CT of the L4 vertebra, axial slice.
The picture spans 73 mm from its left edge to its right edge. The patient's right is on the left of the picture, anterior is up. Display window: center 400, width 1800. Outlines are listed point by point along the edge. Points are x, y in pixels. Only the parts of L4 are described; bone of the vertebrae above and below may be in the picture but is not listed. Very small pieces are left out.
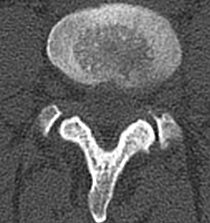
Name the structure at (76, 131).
The right lamina of L4.
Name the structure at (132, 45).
The vertebral body of L4.
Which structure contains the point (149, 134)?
The left inferior articular process of L4.
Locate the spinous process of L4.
Outline 89,165 124,167 115,186 104,222 95,222 88,208 88,192 91,188.
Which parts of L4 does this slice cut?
The vertebral body, both laminae, both inferior articular processes and the spinous process.